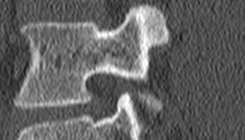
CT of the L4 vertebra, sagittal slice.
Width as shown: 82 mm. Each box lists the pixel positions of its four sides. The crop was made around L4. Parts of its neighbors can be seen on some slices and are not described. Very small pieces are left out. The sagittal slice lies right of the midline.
Parts of L4 on this slice: the vertebral body, the right pedicle, the right superior articular process, the right lamina and pars region and the right inferior articular process.
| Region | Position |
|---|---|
| vertebral body of L4 | box left=13, top=21, right=99, bottom=109 |
| right pedicle of L4 | box left=93, top=28, right=121, bottom=77 |
| right superior articular process of L4 | box left=118, top=5, right=171, bottom=53 |
| right lamina and pars region of L4 | box left=119, top=35, right=151, bottom=83 |
| right inferior articular process of L4 | box left=136, top=91, right=163, bottom=113 |